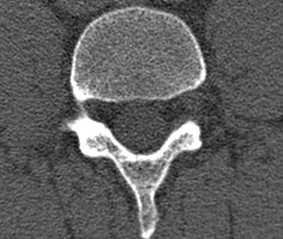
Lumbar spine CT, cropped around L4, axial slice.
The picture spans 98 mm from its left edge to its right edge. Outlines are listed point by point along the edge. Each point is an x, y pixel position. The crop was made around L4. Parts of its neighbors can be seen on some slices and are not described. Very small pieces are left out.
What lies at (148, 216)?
The spinous process of L4.
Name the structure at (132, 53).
The vertebral body of L4.
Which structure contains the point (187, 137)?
The left lamina of L4.
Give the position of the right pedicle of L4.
Outline (75, 98) (86, 100) (86, 103) (82, 104) (83, 108) (93, 121) (84, 121) (82, 123) (77, 124) (67, 124) (69, 118) (73, 117) (71, 115) (77, 115) (78, 115) (76, 113) (78, 113) (79, 112) (76, 110) (80, 109) (80, 107) (77, 105).
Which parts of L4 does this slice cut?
The vertebral body, the right pedicle, the right lamina and pars region, the left lamina and the spinous process.